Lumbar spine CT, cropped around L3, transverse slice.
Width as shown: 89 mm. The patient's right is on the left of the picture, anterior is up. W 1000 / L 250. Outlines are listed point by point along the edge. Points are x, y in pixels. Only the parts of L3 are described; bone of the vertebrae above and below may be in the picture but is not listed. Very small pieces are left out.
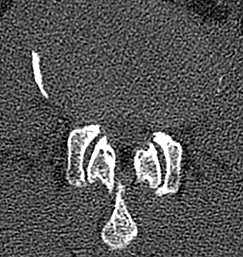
Findings: Parts of L3 on this slice: both superior articular processes.
Right superior articular process of L3: outline 91,123 100,124 102,133 92,142 85,157 86,184 71,186 65,179 67,138 74,127.
Left superior articular process of L3: outline 155,130 170,134 183,148 181,182 175,195 156,194 164,179 165,161 159,146 153,141.